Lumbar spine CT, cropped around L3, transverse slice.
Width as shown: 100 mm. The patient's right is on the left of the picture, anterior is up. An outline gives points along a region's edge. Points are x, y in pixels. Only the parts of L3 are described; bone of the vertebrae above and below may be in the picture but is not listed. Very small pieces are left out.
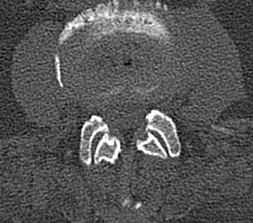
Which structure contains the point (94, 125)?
The right superior articular process of L3.
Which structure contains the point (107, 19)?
The vertebral body of L3.
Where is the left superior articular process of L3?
Outline 152,109 166,112 174,120 181,141 179,157 168,156 168,150 161,138 155,132 147,130 145,116.
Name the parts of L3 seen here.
The vertebral body and both superior articular processes.